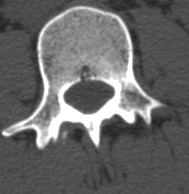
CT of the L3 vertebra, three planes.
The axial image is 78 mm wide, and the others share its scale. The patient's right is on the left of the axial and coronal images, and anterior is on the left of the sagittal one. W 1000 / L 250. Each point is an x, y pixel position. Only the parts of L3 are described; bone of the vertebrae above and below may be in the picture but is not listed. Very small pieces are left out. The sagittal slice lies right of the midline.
Image 1, axial, parts of L3: vertebral body of L3 at (81, 43); right pedicle of L3 at (53, 98); left pedicle of L3 at (127, 88); right transverse process of L3 at (27, 123); left transverse process of L3 at (154, 103); right superior articular process of L3 at (44, 138); right lamina and pars region of L3 at (48, 119); left lamina and pars region of L3 at (127, 109); spinous process of L3 at (94, 135).
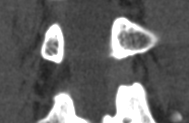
Image 2, coronal, parts of L3: right pedicle of L3 at (52, 49); left pedicle of L3 at (120, 42); left transverse process of L3 at (150, 36); left lamina and pars region of L3 at (139, 45).
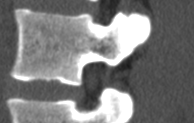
Image 3, sagittal, parts of L3: vertebral body of L3 at (50, 46); right pedicle of L3 at (98, 45); right superior articular process of L3 at (135, 28); right lamina and pars region of L3 at (119, 49).
- Widths on image 1: right pedicle about 9 mm, left pedicle about 11 mm.
- On image 1 the pedicles lie about 20 mm apart.
- The bony canal measures about 14 mm from front to back in the midline.